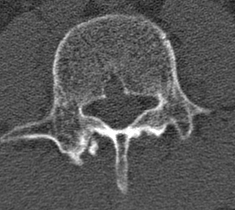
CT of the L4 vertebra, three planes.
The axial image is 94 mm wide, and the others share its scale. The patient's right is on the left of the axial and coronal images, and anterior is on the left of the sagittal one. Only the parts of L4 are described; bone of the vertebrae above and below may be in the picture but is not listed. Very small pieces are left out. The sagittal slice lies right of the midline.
Image 1, axial, parts of L4: the vertebral body, both pedicles, both transverse processes, the right superior articular process, both laminae with the pars regions and the spinous process.
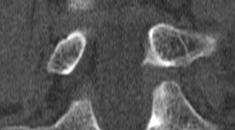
Image 2, coronal, parts of L4: both pedicles, the left transverse process and the left lamina and pars region.
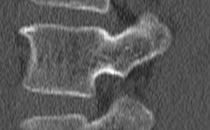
Image 3, sagittal, parts of L4: the vertebral body, the right pedicle, the right superior articular process and the right lamina and pars region.
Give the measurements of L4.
- On image 1 the right pedicle is about 14 mm wide and the left pedicle about 12 mm.
- The interpedicular distance on image 1 is about 28 mm.
- The bony canal measures about 12 mm from front to back in the midline.